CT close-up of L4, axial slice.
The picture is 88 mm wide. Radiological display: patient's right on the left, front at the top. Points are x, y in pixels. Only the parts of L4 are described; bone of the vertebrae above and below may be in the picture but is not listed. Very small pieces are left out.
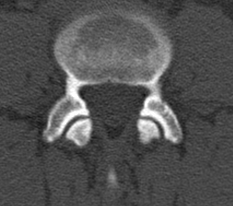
- Of L4, the slice shows the vertebral body, both pedicles, both superior articular processes and the right lamina and pars region.
- Width of the right pedicle on this slice: about 5 mm.
Vertebral body of L4: (85, 61).
Position of the right pedicle of L4: (71, 90).
Left pedicle of L4: (154, 91).
Right superior articular process of L4: (63, 114).
Left superior articular process of L4: (151, 108).
Right lamina and pars region of L4: (56, 104).